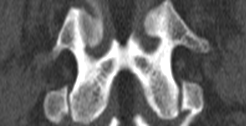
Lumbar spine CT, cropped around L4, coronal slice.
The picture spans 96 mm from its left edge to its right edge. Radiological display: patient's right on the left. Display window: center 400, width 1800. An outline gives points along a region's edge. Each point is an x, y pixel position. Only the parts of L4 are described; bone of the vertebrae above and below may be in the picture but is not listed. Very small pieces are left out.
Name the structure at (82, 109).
The right inferior articular process of L4.
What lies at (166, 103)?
The left inferior articular process of L4.
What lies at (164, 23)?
The left superior articular process of L4.
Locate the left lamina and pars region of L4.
Outline (185, 23) (197, 35) (208, 41) (210, 50) (208, 53) (200, 53) (181, 46) (176, 47) (172, 57) (172, 68) (177, 83) (162, 89) (156, 95) (151, 108) (135, 76) (123, 69) (123, 46) (128, 37) (135, 33) (143, 47) (147, 51) (152, 51) (158, 40) (165, 43) (177, 41).